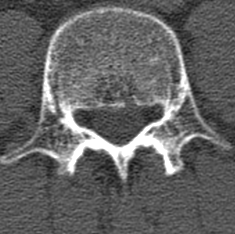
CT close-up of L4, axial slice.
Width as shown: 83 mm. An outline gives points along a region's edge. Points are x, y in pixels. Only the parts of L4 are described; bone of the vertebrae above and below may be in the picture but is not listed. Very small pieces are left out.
The slice cuts L4 through the vertebral body, both pedicles, both transverse processes, both superior articular processes, both laminae with the pars regions and the spinous process. The interpedicular distance on this slice is about 30 mm.
The vertebral body of L4 is at outline (102, 5) (165, 21) (180, 41) (194, 97) (162, 108) (74, 112) (41, 102) (53, 32) (75, 14).
The right pedicle of L4 is at outline (42, 102) (74, 111) (79, 127) (41, 130) (39, 113).
Position of the left pedicle of L4: outline (181, 96) (192, 96) (198, 107) (199, 115) (192, 122) (147, 126) (160, 118) (164, 105).
Position of the right transverse process of L4: outline (39, 127) (46, 142) (46, 154) (29, 155) (13, 165) (0, 164) (1, 155) (25, 143).
Left transverse process of L4: outline (197, 115) (230, 141) (232, 149) (225, 151) (206, 140) (194, 137) (191, 122).
The right superior articular process of L4 is at outline (65, 148) (76, 152) (80, 158) (77, 172) (73, 177) (64, 179) (56, 174) (57, 163) (53, 160) (56, 153).
The left superior articular process of L4 is at outline (169, 152) (182, 155) (185, 167) (180, 174) (171, 176) (165, 174) (162, 157).
Position of the right lamina and pars region of L4: outline (80, 126) (93, 129) (115, 144) (122, 145) (123, 163) (115, 164) (104, 152) (90, 149) (87, 149) (82, 158) (68, 148) (57, 153) (54, 159) (44, 155) (46, 143) (42, 130).
Left lamina and pars region of L4: outline (182, 122) (191, 122) (196, 138) (183, 148) (182, 155) (170, 152) (162, 157) (151, 148) (139, 148) (129, 164) (123, 163) (122, 145) (143, 127).
Position of the spinous process of L4: outline (116, 163) (129, 164) (129, 178) (125, 185) (116, 172).